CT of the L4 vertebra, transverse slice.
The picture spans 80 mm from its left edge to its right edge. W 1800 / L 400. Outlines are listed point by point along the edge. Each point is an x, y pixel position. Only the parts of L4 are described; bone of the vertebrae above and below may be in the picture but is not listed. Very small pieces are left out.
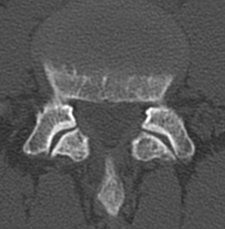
Of L4, the slice shows both laminae, both inferior articular processes and the spinous process.
Right lamina of L4, in 2 parts: outline (80, 130) (89, 137) (90, 156) (86, 161) (75, 163) (65, 156) (76, 142); outline (109, 156) (113, 157) (113, 170) (106, 171) (105, 161).
The left lamina of L4 is at outline (138, 136) (144, 147) (156, 158) (152, 163) (144, 163) (131, 158) (130, 141).
Right inferior articular process of L4: outline (76, 128) (80, 129) (78, 139) (67, 155) (51, 157) (51, 151) (59, 137).
The left inferior articular process of L4 is at outline (140, 130) (163, 141) (172, 151) (175, 160) (161, 161) (152, 156) (138, 139) (137, 135).
The spinous process of L4 is at outline (117, 169) (125, 186) (127, 201) (117, 217) (111, 219) (95, 204) (94, 198) (105, 176) (105, 170).